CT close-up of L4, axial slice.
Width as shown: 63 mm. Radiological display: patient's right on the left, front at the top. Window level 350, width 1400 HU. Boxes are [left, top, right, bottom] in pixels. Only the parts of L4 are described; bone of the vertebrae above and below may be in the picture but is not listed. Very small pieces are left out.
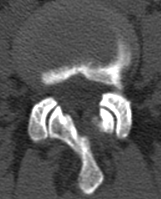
Findings: The slice cuts L4 through the right lamina, both inferior articular processes and the spinous process.
Right lamina of L4: box [56, 113, 82, 146].
Position of the right inferior articular process of L4: box [48, 107, 63, 138].
Left inferior articular process of L4: box [99, 108, 115, 133].
The spinous process of L4 is at box [71, 143, 103, 195].